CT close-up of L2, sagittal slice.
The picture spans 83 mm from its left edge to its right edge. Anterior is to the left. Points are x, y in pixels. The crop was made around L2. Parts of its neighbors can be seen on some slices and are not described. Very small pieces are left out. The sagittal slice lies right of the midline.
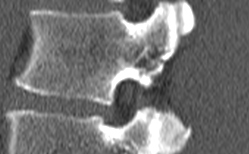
Findings: Parts of L2 on this slice: the vertebral body, the right pedicle, the right superior articular process, the right lamina and pars region and the right inferior articular process.
The vertebral body of L2 is at (74, 55).
Position of the right pedicle of L2: (130, 57).
Right superior articular process of L2: (163, 27).
Right lamina and pars region of L2: (154, 56).
Right inferior articular process of L2: (171, 120).